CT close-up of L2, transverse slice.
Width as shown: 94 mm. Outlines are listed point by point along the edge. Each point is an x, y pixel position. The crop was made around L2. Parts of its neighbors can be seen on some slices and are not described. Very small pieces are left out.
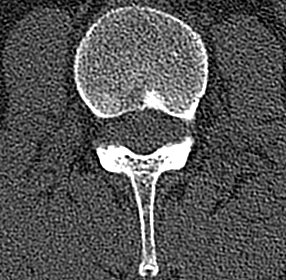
Parts of L2 on this slice: the vertebral body, both laminae and the spinous process.
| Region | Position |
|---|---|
| vertebral body of L2 | outline 128,4 175,13 203,36 210,83 193,119 151,110 99,119 78,98 71,73 77,42 102,12 |
| right lamina of L2 | outline 100,144 123,144 136,153 146,154 146,188 133,189 123,175 104,171 95,151 |
| left lamina of L2 | outline 184,138 195,141 187,166 165,173 156,187 146,188 146,154 |
| spinous process of L2 | outline 150,187 157,188 156,245 160,272 156,277 140,277 140,224 133,189 |